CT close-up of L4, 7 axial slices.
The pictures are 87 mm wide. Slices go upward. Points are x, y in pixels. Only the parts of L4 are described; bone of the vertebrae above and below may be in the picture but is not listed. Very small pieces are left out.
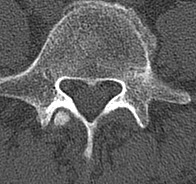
Image 1, axial, parts of L4: right inferior articular process of L4 at (61, 118).
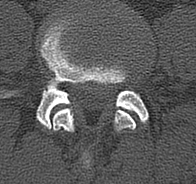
Image 2, axial, parts of L4: right lamina of L4 at (70, 127); left lamina of L4 at (117, 127); right inferior articular process of L4 at (60, 119); left inferior articular process of L4 at (123, 118).
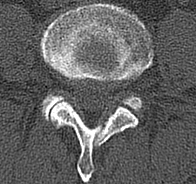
Image 3, axial, parts of L4: vertebral body of L4 at (65, 38); right lamina of L4 at (69, 117); left lamina of L4 at (119, 121); right inferior articular process of L4 at (58, 108); spinous process of L4 at (85, 164).
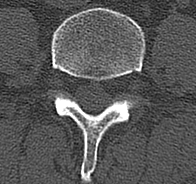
Image 4, axial, parts of L4: vertebral body of L4 at (98, 44); right lamina of L4 at (65, 107); left lamina of L4 at (118, 112); spinous process of L4 at (91, 143).
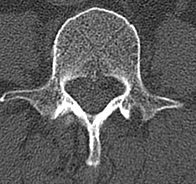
Image 5, axial, parts of L4: vertebral body of L4 at (97, 43); right pedicle of L4 at (56, 84); left pedicle of L4 at (134, 87); right transverse process of L4 at (32, 95); left transverse process of L4 at (157, 103); right lamina and pars region of L4 at (48, 104); left lamina and pars region of L4 at (125, 105); spinous process of L4 at (93, 160).
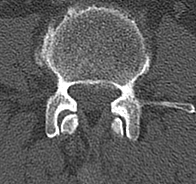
Image 6, axial, parts of L4: vertebral body of L4 at (96, 45); right pedicle of L4 at (62, 84); left pedicle of L4 at (126, 89); left transverse process of L4 at (183, 106); right superior articular process of L4 at (61, 103); left superior articular process of L4 at (123, 106); left lamina and pars region of L4 at (136, 101).
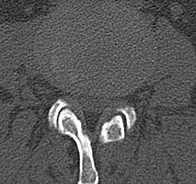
Image 7, axial, parts of L4: right superior articular process of L4 at (53, 113); left superior articular process of L4 at (129, 113).
- Widths on image 5: right pedicle about 8 mm, left pedicle about 9 mm.
- On image 5 the pedicles lie about 26 mm apart.
- Midline anteroposterior diameter of the bony canal: about 15 mm.
- The body is about 41 mm wide and 33 mm deep at mid-height.